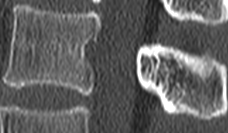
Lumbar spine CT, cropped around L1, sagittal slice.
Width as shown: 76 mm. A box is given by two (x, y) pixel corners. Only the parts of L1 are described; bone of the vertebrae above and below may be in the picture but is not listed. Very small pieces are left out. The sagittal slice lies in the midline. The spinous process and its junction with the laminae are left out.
Of L1, the slice shows the vertebral body. The bony canal measures about 15 mm from front to back in the midline.
Position of the vertebral body of L1: box (2, 5)-(102, 95).